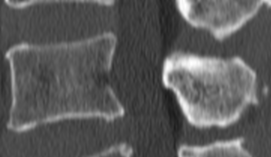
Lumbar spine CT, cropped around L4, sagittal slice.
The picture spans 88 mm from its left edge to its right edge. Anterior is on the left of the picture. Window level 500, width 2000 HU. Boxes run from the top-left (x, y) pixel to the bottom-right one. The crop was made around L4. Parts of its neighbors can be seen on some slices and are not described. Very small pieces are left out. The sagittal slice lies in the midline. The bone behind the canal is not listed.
Of L4, the slice shows the vertebral body. Body height: about 29 mm anterior, 26 mm central, 30 mm posterior.
Vertebral body of L4: box (3, 30) to (126, 135).